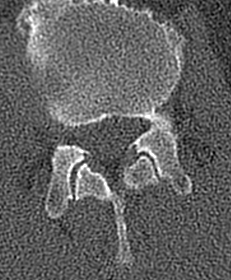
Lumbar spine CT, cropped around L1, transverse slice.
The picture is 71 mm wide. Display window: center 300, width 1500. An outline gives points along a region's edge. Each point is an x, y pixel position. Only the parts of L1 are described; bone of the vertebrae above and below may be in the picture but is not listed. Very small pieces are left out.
Parts of L1 on this slice: both laminae, both inferior articular processes and the spinous process.
Right lamina of L1: outline 93,169 107,177 115,193 115,203 83,198.
Left lamina of L1: outline 132,163 149,185 138,192 125,190 122,179 123,168.
Position of the right inferior articular process of L1: outline 85,162 93,169 83,198 77,200 74,198 75,174 79,165.
Left inferior articular process of L1: outline 141,155 152,161 160,178 159,185 149,185 132,164.
Position of the spinous process of L1: outline 115,202 123,204 122,216 136,258 131,268 119,268 113,260 116,249 116,216 113,204.